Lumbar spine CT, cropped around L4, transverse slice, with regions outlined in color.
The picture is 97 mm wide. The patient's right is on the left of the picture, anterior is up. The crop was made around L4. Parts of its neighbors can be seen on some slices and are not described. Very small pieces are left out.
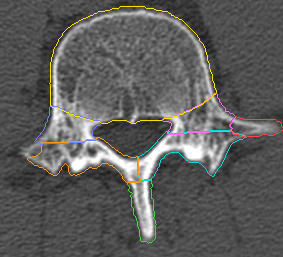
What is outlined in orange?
The right lamina and pars region of L4.
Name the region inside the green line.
The spinous process of L4.
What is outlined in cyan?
The left lamina and pars region of L4.
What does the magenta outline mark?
The left pedicle of L4.
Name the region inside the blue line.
The right pedicle of L4.
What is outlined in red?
The left transverse process of L4.
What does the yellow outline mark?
The vertebral body of L4.